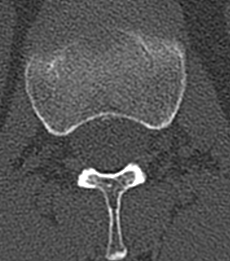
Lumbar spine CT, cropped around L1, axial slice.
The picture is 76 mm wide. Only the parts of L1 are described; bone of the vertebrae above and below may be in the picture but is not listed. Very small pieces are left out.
The slice cuts L1 through the vertebral body, both laminae and the spinous process.